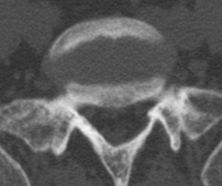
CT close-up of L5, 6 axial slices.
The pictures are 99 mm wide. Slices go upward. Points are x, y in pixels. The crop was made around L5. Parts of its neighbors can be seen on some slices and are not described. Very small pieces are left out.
Image 1, axial, parts of L5: vertebral body of L5 at (79, 35).
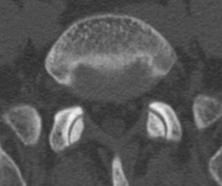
Image 2, axial, parts of L5: vertebral body of L5 at (106, 43); right inferior articular process of L5 at (76, 132); left inferior articular process of L5 at (155, 124).
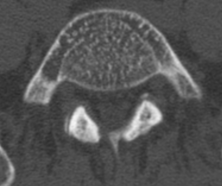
Image 3, axial, parts of L5: vertebral body of L5 at (106, 50); right pedicle of L5 at (42, 84); left pedicle of L5 at (180, 79); right transverse process of L5 at (29, 94); left transverse process of L5 at (194, 90); right lamina and pars region of L5 at (81, 126); left lamina and pars region of L5 at (148, 114).
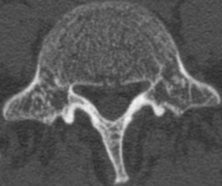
Image 4, axial, parts of L5: vertebral body of L5 at (103, 43); right pedicle of L5 at (40, 84); left pedicle of L5 at (177, 79); right transverse process of L5 at (23, 104); left transverse process of L5 at (198, 93); right lamina and pars region of L5 at (54, 105); left lamina and pars region of L5 at (159, 101); spinous process of L5 at (114, 145).
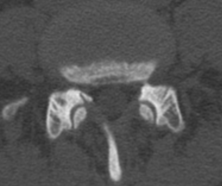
Image 5, axial, parts of L5: vertebral body of L5 at (112, 72); right transverse process of L5 at (10, 111); right superior articular process of L5 at (58, 117); left superior articular process of L5 at (164, 99); right lamina and pars region of L5 at (85, 95); spinous process of L5 at (115, 172).
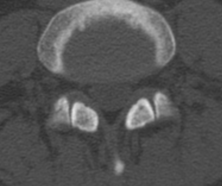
Image 6, axial, parts of L5: right superior articular process of L5 at (59, 113); left superior articular process of L5 at (165, 106).
The bony canal measures about 13 mm from front to back in the midline. The vertebral body measures about 65 mm across at its waist and 36 mm from front to back.